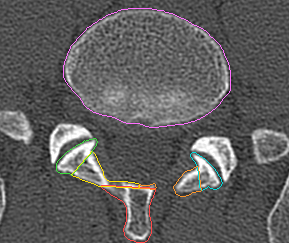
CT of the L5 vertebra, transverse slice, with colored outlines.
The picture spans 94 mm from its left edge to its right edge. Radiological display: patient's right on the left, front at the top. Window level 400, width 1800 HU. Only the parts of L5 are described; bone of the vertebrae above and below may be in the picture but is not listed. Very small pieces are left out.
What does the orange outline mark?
The left lamina of L5.
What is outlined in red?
The spinous process of L5.
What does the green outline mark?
The right inferior articular process of L5.
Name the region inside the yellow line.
The right lamina of L5.
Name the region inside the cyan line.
The left inferior articular process of L5.
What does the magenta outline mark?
The vertebral body of L5.